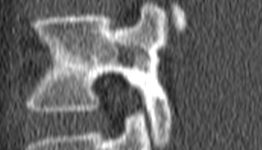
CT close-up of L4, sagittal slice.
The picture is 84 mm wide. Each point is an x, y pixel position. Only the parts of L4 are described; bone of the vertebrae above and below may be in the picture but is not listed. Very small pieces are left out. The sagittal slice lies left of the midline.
Position of the vertebral body of L4: (75, 44).
Left pedicle of L4: (116, 54).
Left superior articular process of L4: (151, 29).
The left lamina and pars region of L4 is at (143, 74).
Position of the left inferior articular process of L4: (160, 120).
Findings: Parts of L4 on this slice: the vertebral body, the left pedicle, the left superior articular process, the left lamina and pars region and the left inferior articular process.